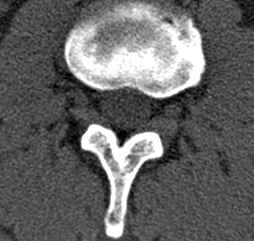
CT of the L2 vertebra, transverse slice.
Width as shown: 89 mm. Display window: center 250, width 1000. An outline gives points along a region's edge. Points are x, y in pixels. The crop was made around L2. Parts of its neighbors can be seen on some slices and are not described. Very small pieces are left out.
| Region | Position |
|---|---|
| vertebral body of L2 | outline 129,2 192,17 208,59 196,89 155,101 135,90 96,92 69,73 62,56 69,29, leaving out outline 110,23 121,25 131,23 141,27 135,32 135,29 130,26 129,30 134,33 125,36 120,42 110,42 108,45 103,45 98,39 |
| right lamina of L2 | outline 92,123 111,129 119,145 124,145 121,168 104,170 93,154 80,147 82,133 |
| left lamina of L2 | outline 145,130 152,130 161,136 164,155 159,160 148,161 140,169 121,168 124,143 130,136 |
| spinous process of L2 | outline 109,168 139,168 130,189 129,214 120,239 112,239 104,233 104,214 110,196 110,185 104,170 |
The slice cuts L2 through the vertebral body, both laminae and the spinous process.